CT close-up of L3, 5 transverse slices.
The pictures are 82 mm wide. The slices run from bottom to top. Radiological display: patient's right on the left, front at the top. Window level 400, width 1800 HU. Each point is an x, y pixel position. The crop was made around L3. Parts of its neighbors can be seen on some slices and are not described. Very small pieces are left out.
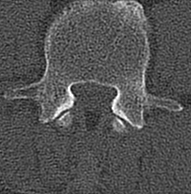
Image 1, axial, parts of L3: right inferior articular process of L3 at (66, 119); left inferior articular process of L3 at (118, 125).
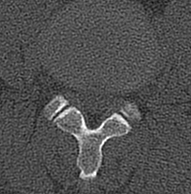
Image 2, axial, parts of L3: right lamina of L3 at (75, 124); left lamina of L3 at (113, 126); right inferior articular process of L3 at (61, 116); spinous process of L3 at (90, 156).
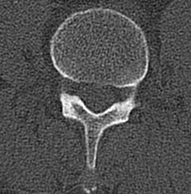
Image 3, axial, parts of L3: vertebral body of L3 at (103, 46); left pedicle of L3 at (133, 94); right lamina of L3 at (73, 107); left lamina and pars region of L3 at (118, 113); spinous process of L3 at (92, 141).
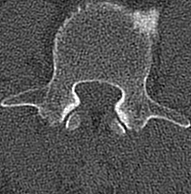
Image 4, axial, parts of L3: vertebral body of L3 at (106, 43); right pedicle of L3 at (55, 84); left pedicle of L3 at (138, 93); right transverse process of L3 at (31, 97); left transverse process of L3 at (158, 111); right superior articular process of L3 at (57, 115); left superior articular process of L3 at (125, 114); right lamina and pars region of L3 at (49, 99); left lamina and pars region of L3 at (141, 108).
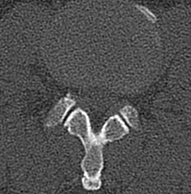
Image 5, axial, parts of L3: right superior articular process of L3 at (59, 111); left superior articular process of L3 at (129, 113).
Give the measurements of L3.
- Width of the left pedicle on image 4: about 11 mm.
- The bony canal measures about 11 mm from front to back in the midline.
- The body is about 42 mm wide and 34 mm deep at mid-height.